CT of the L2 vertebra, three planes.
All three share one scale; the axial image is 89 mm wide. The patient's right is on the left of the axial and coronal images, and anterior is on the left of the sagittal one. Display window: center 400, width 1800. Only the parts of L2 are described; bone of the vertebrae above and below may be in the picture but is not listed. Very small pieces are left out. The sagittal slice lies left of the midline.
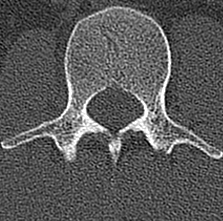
Image 1, axial, parts of L2: the vertebral body, both pedicles, both transverse processes, the right superior articular process, both laminae with the pars regions and the spinous process.
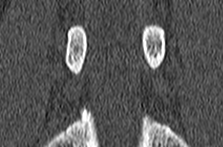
Image 2, coronal, parts of L2: both pedicles.
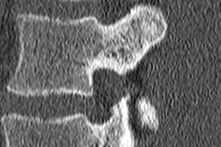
Image 3, sagittal, parts of L2: the vertebral body, the left pedicle, the left superior articular process, the left lamina and pars region and the left inferior articular process.
Summary: Widths on image 1: right pedicle about 8 mm, left pedicle about 9 mm. On image 1 the pedicles lie about 22 mm apart. The bony canal measures about 16 mm from front to back in the midline.